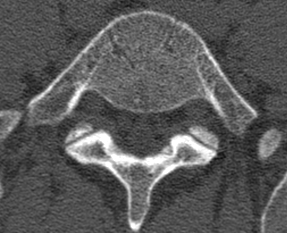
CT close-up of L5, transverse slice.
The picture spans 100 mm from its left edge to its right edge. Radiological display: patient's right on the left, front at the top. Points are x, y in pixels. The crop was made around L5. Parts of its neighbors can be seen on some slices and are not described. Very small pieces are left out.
{"vertebral body of L5": "(145, 62)", "right pedicle of L5": "(65, 91)", "left pedicle of L5": "(224, 98)", "right transverse process of L5": "(38, 109)", "left transverse process of L5": "(250, 120)", "right lamina and pars region of L5": "(106, 154)", "left lamina and pars region of L5": "(157, 165)", "right inferior articular process of L5": "(80, 150)", "left inferior articular process of L5": "(202, 154)", "spinous process of L5": "(138, 191)"}
The slice cuts L5 through the vertebral body, both pedicles, both transverse processes, both laminae with the pars regions, both inferior articular processes and the spinous process.